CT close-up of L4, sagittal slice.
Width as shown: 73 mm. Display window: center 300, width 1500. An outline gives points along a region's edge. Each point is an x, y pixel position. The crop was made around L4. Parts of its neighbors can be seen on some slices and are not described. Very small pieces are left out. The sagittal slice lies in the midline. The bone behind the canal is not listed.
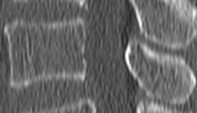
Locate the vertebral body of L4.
Outline 15,16 87,16 86,81 41,81 33,89 10,89 9,43 2,31 4,24 10,24.
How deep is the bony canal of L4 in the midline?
The bony canal measures about 13 mm from front to back in the midline.